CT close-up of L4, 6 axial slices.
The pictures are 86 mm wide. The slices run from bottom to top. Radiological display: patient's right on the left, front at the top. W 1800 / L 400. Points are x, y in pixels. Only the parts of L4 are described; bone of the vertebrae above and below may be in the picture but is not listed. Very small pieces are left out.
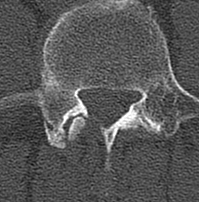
Image 1, axial, parts of L4: right inferior articular process of L4 at (79, 123).
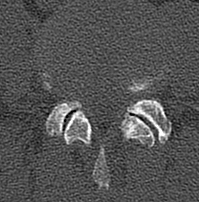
Image 2, axial, parts of L4: right lamina of L4 at (84, 132); left lamina of L4 at (126, 136); right inferior articular process of L4 at (70, 129); left inferior articular process of L4 at (138, 129); spinous process of L4 at (101, 174).
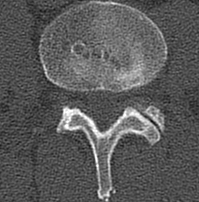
Image 3, axial, parts of L4: vertebral body of L4 at (96, 46); right lamina of L4 at (72, 119); left lamina of L4 at (125, 124); left inferior articular process of L4 at (147, 126); spinous process of L4 at (102, 152).
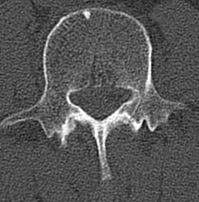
Image 4, axial, parts of L4: vertebral body of L4 at (96, 48); right pedicle of L4 at (50, 98); left pedicle of L4 at (147, 94); right transverse process of L4 at (33, 113); left transverse process of L4 at (167, 107); right superior articular process of L4 at (61, 136); right lamina and pars region of L4 at (65, 119); left lamina and pars region of L4 at (135, 117); spinous process of L4 at (105, 171).
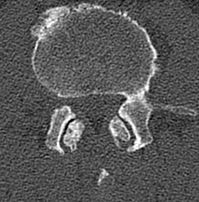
Image 5, axial, parts of L4: vertebral body of L4 at (86, 49); left pedicle of L4 at (141, 97); left transverse process of L4 at (181, 110); right superior articular process of L4 at (59, 118); left superior articular process of L4 at (134, 116); left lamina and pars region of L4 at (148, 110).
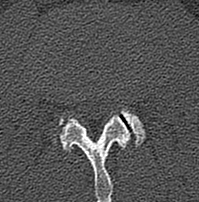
Image 6, axial, parts of L4: left superior articular process of L4 at (135, 123).
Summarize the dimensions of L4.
On image 4 the right pedicle is about 12 mm wide. The bony canal measures about 12 mm from front to back in the midline. The body is about 48 mm wide and 37 mm deep at mid-height.